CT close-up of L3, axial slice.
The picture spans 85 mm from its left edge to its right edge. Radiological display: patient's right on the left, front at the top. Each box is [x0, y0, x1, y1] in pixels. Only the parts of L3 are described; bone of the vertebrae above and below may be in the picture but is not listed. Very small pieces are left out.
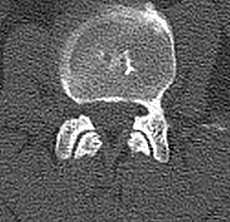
The vertebral body of L3 is at box [56, 1, 177, 108].
The left pedicle of L3 is at box [146, 106, 165, 118].
The left transverse process of L3 is at box [203, 124, 225, 132].
Right superior articular process of L3: box [54, 115, 95, 161].
The left superior articular process of L3 is at box [133, 114, 170, 163].
- Parts of L3 on this slice: the vertebral body, the left pedicle, the left transverse process and both superior articular processes.